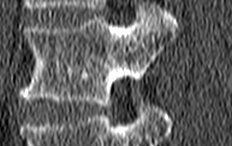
CT of the L1 vertebra, sagittal slice.
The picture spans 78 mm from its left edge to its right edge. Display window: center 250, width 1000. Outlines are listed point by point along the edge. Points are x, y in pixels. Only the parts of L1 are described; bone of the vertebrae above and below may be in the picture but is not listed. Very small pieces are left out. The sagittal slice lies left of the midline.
- The slice cuts L1 through the vertebral body, the left pedicle, the left superior articular process and the left lamina and pars region.
Vertebral body of L1: outline (92, 17) (102, 17) (112, 26) (109, 106) (20, 100) (18, 90) (33, 68) (31, 56) (16, 46) (21, 30) (64, 26).
The left pedicle of L1 is at outline (112, 26) (128, 29) (129, 77) (120, 80) (113, 80) (108, 61).
Position of the left superior articular process of L1: outline (140, 3) (167, 8) (179, 21) (174, 43) (170, 44) (159, 56) (143, 41) (132, 25).
Position of the left lamina and pars region of L1: outline (132, 25) (158, 56) (140, 80) (129, 77) (127, 27).